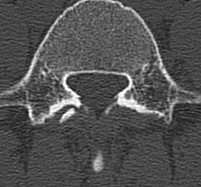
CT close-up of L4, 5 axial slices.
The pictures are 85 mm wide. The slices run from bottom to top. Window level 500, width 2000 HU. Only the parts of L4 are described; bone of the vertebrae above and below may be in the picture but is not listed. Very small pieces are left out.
Image 1, axial, parts of L4: the right inferior articular process and the spinous process.
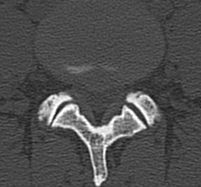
Image 2, axial, parts of L4: both laminae, both inferior articular processes and the spinous process.
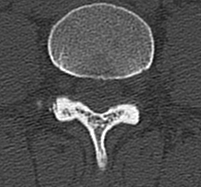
Image 3, axial, parts of L4: the vertebral body, both laminae and the spinous process.
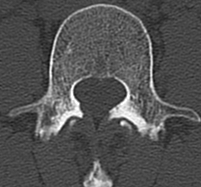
Image 4, axial, parts of L4: the vertebral body, both pedicles, both transverse processes, both superior articular processes and both laminae with the pars regions.
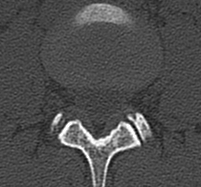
Image 5, axial, parts of L4: the vertebral body and both superior articular processes.
Widths on image 4: right pedicle about 11 mm, left pedicle about 12 mm. The interpedicular distance on image 4 is about 22 mm.